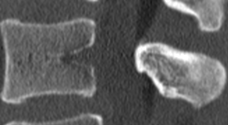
CT close-up of L4, sagittal slice.
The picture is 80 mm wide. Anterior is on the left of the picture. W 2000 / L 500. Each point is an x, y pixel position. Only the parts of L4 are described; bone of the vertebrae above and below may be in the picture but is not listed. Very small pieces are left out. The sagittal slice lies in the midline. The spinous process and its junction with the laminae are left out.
- Parts of L4 on this slice: the vertebral body.
- Body height: about 30 mm anterior, 26 mm central, 28 mm posterior.
- Midline anteroposterior diameter of the bony canal: about 14 mm.
Vertebral body of L4: (40, 59).